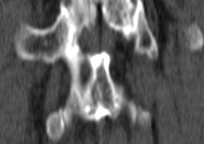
CT of the L2 vertebra, coronal slice.
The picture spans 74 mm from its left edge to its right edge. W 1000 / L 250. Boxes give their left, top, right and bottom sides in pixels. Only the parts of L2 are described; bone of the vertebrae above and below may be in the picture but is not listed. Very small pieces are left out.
Right transverse process of L2: box left=14, top=24, right=46, bottom=61.
Position of the left transverse process of L2: box left=186, top=25, right=203, bottom=50.
Right superior articular process of L2: box left=56, top=5, right=77, bottom=34.
Position of the left superior articular process of L2: box left=132, top=3, right=151, bottom=45.
Right lamina and pars region of L2: box left=39, top=22, right=102, bottom=120.
Left lamina and pars region of L2, in 2 parts: box left=102, top=51, right=133, bottom=118; box left=133, top=32, right=159, bottom=60.
- Of L2, the slice shows both transverse processes, both superior articular processes and both laminae with the pars regions.